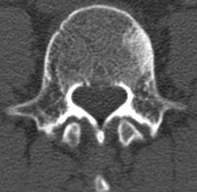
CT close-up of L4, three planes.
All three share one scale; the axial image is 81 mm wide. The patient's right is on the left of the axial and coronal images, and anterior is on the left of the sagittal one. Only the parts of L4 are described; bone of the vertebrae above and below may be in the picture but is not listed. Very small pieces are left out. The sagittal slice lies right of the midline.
Image 1, axial, parts of L4: the vertebral body, both pedicles, both transverse processes, both superior articular processes and both laminae with the pars regions.
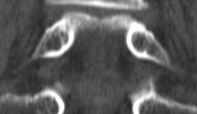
Image 2, coronal, parts of L4: the vertebral body and both pedicles.
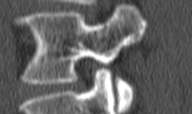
Image 3, sagittal, parts of L4: the vertebral body, the right pedicle, the right superior articular process, the right lamina and pars region and the right inferior articular process.
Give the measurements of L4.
Summary: Widths on image 1: right pedicle about 14 mm, left pedicle about 14 mm. The interpedicular distance on image 1 is about 22 mm. Midline anteroposterior diameter of the bony canal: about 13 mm.